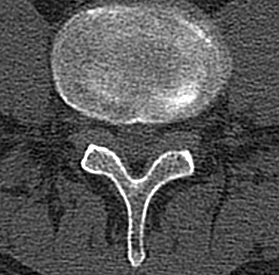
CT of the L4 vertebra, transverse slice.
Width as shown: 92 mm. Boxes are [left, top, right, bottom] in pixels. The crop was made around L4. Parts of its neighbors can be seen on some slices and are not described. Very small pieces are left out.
- Parts of L4 on this slice: the vertebral body, both laminae and the spinous process.
The vertebral body of L4 is at box [48, 2, 232, 127].
Right lamina of L4: box [79, 143, 135, 196].
Position of the left lamina of L4: box [135, 147, 196, 196].
The spinous process of L4 is at box [122, 193, 153, 267].